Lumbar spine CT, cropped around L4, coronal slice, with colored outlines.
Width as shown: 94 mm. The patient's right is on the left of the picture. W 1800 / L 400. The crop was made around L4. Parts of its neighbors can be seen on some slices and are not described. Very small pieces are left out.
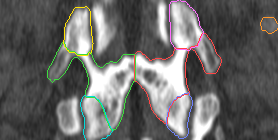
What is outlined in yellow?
The right superior articular process of L4.
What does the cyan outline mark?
The right inferior articular process of L4.
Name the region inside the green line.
The right lamina and pars region of L4.
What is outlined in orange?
The left transverse process of L4.
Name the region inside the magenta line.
The left superior articular process of L4.
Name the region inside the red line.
The left lamina and pars region of L4.
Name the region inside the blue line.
The left inferior articular process of L4.